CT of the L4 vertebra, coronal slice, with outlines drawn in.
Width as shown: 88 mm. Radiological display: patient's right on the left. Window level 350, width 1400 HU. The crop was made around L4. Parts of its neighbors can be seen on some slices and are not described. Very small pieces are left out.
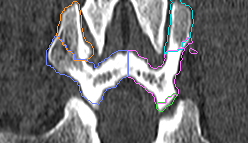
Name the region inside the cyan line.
The left superior articular process of L4.
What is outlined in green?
The left inferior articular process of L4.
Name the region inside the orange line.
The right superior articular process of L4.
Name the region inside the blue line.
The right lamina and pars region of L4.
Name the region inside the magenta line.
The left lamina and pars region of L4.